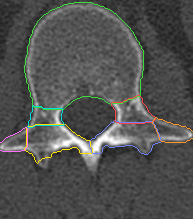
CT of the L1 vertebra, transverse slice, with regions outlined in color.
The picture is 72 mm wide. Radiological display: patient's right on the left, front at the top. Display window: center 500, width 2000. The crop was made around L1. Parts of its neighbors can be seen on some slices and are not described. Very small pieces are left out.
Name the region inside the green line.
The vertebral body of L1.
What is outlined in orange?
The left transverse process of L1.
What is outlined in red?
The left pedicle of L1.
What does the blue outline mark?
The left lamina and pars region of L1.
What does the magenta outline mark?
The right transverse process of L1.
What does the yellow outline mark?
The right lamina and pars region of L1.
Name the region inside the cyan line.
The right pedicle of L1.